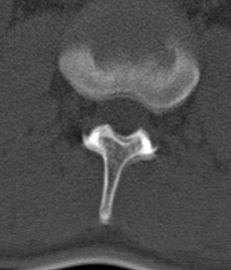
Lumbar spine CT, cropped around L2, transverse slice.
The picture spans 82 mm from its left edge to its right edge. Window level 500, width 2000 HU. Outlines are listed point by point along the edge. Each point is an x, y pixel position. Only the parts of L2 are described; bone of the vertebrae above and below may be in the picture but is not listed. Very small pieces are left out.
Of L2, the slice shows the vertebral body, both laminae and the spinous process.
{"vertebral body of L2": "outline (176, 40) (198, 61) (201, 80) (182, 105) (166, 113) (126, 100) (91, 102) (57, 68) (63, 49) (75, 43) (90, 43) (100, 58) (122, 52) (132, 61) (153, 54) (169, 63) (166, 46)", "right lamina of L2": "outline (105, 123) (110, 124) (120, 134) (116, 157) (106, 156) (101, 158) (83, 147) (81, 139) (83, 135) (98, 124)", "left lamina of L2": "outline (137, 128) (143, 128) (158, 148) (156, 159) (129, 162) (116, 157) (119, 135) (130, 134)", "spinous process of L2": "outline (105, 156) (119, 157) (130, 162) (120, 181) (109, 225) (102, 225) (98, 222) (98, 206) (102, 190) (102, 158)"}